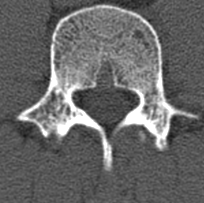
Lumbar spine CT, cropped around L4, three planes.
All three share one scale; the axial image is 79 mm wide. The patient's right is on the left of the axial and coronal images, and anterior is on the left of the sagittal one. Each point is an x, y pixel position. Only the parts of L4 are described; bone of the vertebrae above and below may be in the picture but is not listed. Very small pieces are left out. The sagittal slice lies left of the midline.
Image 1, axial, parts of L4: vertebral body of L4 at (104, 45); right pedicle of L4 at (56, 96); left pedicle of L4 at (152, 96); right transverse process of L4 at (31, 114); left transverse process of L4 at (172, 111); left superior articular process of L4 at (160, 135); right lamina and pars region of L4 at (52, 120); left lamina and pars region of L4 at (147, 117); spinous process of L4 at (107, 151).
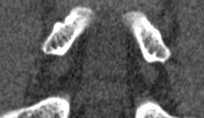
Image 2, coronal, parts of L4: vertebral body of L4 at (85, 15); right pedicle of L4 at (63, 34); left pedicle of L4 at (151, 44).
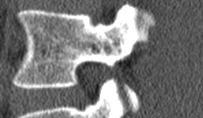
Image 3, sagittal, parts of L4: vertebral body of L4 at (54, 40); left pedicle of L4 at (95, 49); left superior articular process of L4 at (130, 26); left lamina and pars region of L4 at (117, 51); left inferior articular process of L4 at (131, 96).
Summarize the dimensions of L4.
- Widths on image 1: right pedicle about 11 mm, left pedicle about 10 mm.
- The interpedicular distance on image 1 is about 25 mm.
- Midline anteroposterior diameter of the bony canal: about 15 mm.